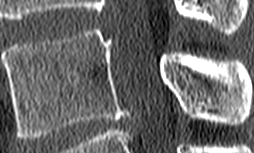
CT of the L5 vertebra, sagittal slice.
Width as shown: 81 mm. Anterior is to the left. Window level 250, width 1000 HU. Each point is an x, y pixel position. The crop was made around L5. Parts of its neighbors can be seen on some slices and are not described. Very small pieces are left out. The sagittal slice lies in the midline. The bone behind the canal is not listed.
Of L5, the slice shows the vertebral body.
The vertebral body of L5 is at (53, 85).